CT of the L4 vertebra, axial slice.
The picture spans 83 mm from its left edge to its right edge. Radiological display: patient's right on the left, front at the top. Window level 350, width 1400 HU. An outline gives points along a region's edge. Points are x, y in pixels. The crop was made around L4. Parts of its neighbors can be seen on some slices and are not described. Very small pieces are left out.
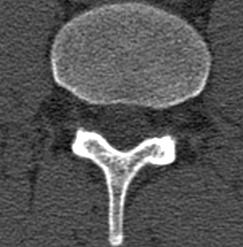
The slice cuts L4 through the vertebral body, both laminae and the spinous process.
{"vertebral body of L4": "outline 116,0 152,3 195,27 212,53 200,97 165,111 95,107 52,82 49,51 57,29 76,13", "right lamina of L4": "outline 79,127 99,131 122,150 119,179 104,177 96,165 71,153 71,142", "left lamina of L4": "outline 164,134 177,138 176,162 164,168 146,166 132,181 119,179 121,151 133,147 144,138", "spinous process of L4": "outline 105,177 132,181 124,211 124,243 120,246 110,246 108,243 108,193"}